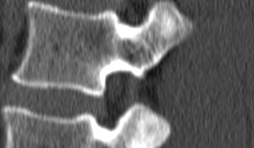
CT close-up of L2, sagittal slice.
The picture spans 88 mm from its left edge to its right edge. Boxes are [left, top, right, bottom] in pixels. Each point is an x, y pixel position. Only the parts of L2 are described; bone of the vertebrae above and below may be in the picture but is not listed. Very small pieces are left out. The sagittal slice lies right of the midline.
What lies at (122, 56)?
The right pedicle of L2.
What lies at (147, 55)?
The right lamina and pars region of L2.
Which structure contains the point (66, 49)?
The vertebral body of L2.
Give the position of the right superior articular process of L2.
Box [136, 0, 195, 52].
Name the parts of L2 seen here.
The vertebral body, the right pedicle, the right superior articular process and the right lamina and pars region.